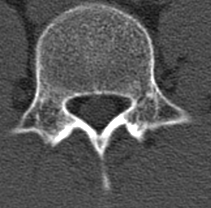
Lumbar spine CT, cropped around L4, three planes.
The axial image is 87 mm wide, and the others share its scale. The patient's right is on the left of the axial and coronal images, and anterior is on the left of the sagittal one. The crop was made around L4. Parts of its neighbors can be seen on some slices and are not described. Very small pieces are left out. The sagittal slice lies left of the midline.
Image 1, axial, parts of L4: the vertebral body, both pedicles, both transverse processes, both laminae with the pars regions and the spinous process.
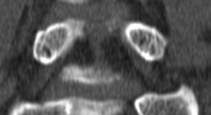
Image 2, coronal, parts of L4: the vertebral body and both pedicles.
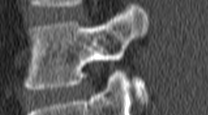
Image 3, sagittal, parts of L4: the vertebral body, the left pedicle, the left superior articular process, the left lamina and pars region and the left inferior articular process.
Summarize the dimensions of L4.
Widths on image 1: right pedicle about 14 mm, left pedicle about 13 mm. On image 1 the pedicles lie about 27 mm apart. Midline anteroposterior diameter of the bony canal: about 14 mm.